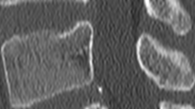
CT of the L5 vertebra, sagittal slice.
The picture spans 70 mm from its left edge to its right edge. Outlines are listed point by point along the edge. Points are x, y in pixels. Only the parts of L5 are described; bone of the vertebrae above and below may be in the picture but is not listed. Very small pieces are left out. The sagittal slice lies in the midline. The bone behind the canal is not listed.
The slice cuts L5 through the vertebral body. Body height: about 27 mm anterior, 23 mm central, 23 mm posterior. Midline anteroposterior diameter of the bony canal: about 16 mm.
{"vertebral body of L5": "outline 74,21 92,21 94,25 95,82 89,88 57,93 27,108 10,108 2,41 25,32 67,29"}